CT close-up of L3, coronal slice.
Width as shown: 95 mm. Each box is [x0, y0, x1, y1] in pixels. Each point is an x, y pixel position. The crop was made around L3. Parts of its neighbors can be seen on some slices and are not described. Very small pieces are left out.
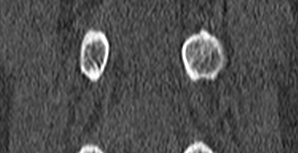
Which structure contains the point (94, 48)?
The right pedicle of L3.
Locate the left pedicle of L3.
Box [181, 29, 226, 82].
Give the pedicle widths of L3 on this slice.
Widths on this slice: right pedicle about 11 mm, left pedicle about 14 mm.